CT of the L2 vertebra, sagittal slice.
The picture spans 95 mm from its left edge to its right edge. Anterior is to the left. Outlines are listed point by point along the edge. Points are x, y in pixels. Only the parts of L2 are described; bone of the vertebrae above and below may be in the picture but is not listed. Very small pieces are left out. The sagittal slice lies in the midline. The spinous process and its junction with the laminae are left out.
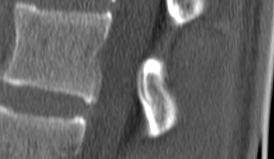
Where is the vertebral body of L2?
Outline (15, 2) (46, 10) (113, 10) (97, 104) (1, 81) (13, 50).
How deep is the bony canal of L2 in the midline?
Midline anteroposterior diameter of the bony canal: about 13 mm.